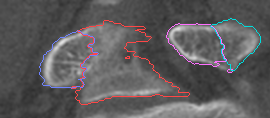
CT of the L5 vertebra, coronal slice, with colored outlines.
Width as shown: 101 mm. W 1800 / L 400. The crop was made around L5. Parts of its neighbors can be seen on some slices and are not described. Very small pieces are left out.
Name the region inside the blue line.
The right pedicle of L5.
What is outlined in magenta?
The left pedicle of L5.
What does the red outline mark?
The vertebral body of L5.
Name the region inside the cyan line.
The left transverse process of L5.